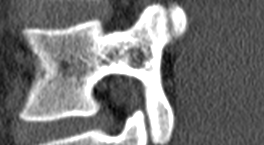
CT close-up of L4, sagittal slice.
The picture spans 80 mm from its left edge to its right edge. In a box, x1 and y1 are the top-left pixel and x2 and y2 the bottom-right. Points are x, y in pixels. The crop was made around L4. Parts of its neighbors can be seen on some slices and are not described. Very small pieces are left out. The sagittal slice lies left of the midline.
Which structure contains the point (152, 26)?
The left superior articular process of L4.
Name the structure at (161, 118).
The left inferior articular process of L4.
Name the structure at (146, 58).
The left lamina and pars region of L4.
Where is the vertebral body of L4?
Box x1=18 y1=19 x2=105 y2=122.